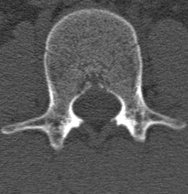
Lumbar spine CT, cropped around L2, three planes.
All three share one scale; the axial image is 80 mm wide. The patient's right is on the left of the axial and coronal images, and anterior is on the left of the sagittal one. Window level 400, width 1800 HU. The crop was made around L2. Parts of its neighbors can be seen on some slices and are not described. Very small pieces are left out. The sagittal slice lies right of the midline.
Image 1, axial, parts of L2: the vertebral body, both pedicles, both transverse processes, both superior articular processes and both laminae with the pars regions.
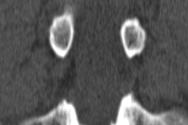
Image 2, coronal, parts of L2: the vertebral body and both pedicles.
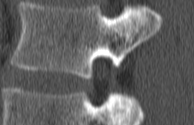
Image 3, sagittal, parts of L2: the vertebral body, the right pedicle, the right superior articular process and the right lamina and pars region.
Summary: On image 1 the right pedicle is about 11 mm wide and the left pedicle about 10 mm. The interpedicular distance on image 1 is about 21 mm.